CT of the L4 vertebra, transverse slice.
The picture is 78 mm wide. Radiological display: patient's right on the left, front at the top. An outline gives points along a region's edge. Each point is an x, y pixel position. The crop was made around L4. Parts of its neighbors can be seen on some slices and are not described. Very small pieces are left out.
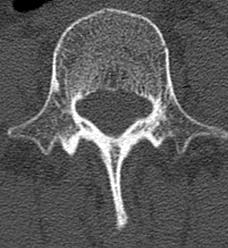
The vertebral body of L4 is at outline (101, 7) (139, 11) (162, 29) (174, 85) (145, 99) (126, 93) (84, 98) (49, 83) (62, 30).
The right pedicle of L4 is at outline (50, 83) (84, 96) (76, 105) (87, 120) (41, 120) (37, 116) (46, 104).
Position of the left pedicle of L4: outline (170, 85) (174, 85) (177, 97) (189, 119) (187, 121) (140, 119) (150, 114) (154, 107) (145, 98).
Position of the right transverse process of L4: outline (37, 114) (40, 118) (40, 131) (35, 141) (14, 140) (6, 137) (7, 129) (28, 121).
Position of the left transverse process of L4: outline (189, 117) (225, 130) (227, 137) (190, 137) (185, 130) (185, 122).
Position of the right lamina and pars region of L4: outline (88, 119) (115, 140) (114, 167) (104, 167) (98, 147) (90, 141) (82, 139) (77, 151) (70, 156) (60, 141) (56, 142) (49, 156) (41, 155) (33, 142) (39, 134) (41, 120).
Position of the left lamina and pars region of L4: outline (136, 118) (186, 120) (185, 129) (192, 137) (189, 148) (181, 156) (176, 153) (170, 138) (167, 138) (158, 147) (144, 139) (133, 147) (122, 168) (115, 167) (115, 141) (113, 137) (118, 136).
Spinous process of L4: outline (115, 166) (122, 168) (121, 184) (128, 218) (125, 229) (119, 230) (116, 230) (116, 205) (113, 203) (113, 193) (109, 191) (110, 183) (105, 167).
Findings: Parts of L4 on this slice: the vertebral body, both pedicles, both transverse processes, both laminae with the pars regions and the spinous process. On this slice the right pedicle is about 10 mm wide and the left pedicle about 9 mm.